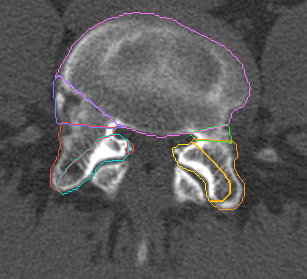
CT close-up of L5, axial slice, with colored outlines.
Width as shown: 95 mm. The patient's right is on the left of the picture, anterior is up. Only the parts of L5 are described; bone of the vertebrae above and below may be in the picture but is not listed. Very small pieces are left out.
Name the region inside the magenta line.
The vertebral body of L5.
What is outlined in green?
The left pedicle of L5.
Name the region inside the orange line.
The left lamina and pars region of L5.
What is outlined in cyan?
The right superior articular process of L5.
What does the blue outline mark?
The right pedicle of L5.
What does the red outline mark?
The right lamina and pars region of L5.
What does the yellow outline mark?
The left superior articular process of L5.